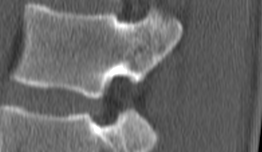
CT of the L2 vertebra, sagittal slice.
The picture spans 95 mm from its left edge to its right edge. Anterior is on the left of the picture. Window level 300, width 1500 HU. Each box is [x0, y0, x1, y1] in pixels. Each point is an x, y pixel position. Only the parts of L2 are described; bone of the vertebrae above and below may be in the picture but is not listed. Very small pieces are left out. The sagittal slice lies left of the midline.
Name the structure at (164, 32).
The left superior articular process of L2.
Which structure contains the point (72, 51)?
The vertebral body of L2.
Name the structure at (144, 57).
The left lamina and pars region of L2.
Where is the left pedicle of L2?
Box [109, 21, 132, 79].
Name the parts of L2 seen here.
The vertebral body, the left pedicle, the left superior articular process and the left lamina and pars region.